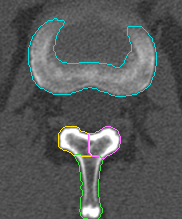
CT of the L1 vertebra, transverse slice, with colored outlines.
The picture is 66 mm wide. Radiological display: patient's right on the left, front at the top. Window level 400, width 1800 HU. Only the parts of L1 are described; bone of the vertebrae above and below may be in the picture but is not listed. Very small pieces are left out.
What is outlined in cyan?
The vertebral body of L1.
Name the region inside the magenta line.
The left lamina of L1.
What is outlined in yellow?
The right lamina of L1.
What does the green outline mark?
The spinous process of L1.